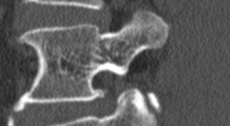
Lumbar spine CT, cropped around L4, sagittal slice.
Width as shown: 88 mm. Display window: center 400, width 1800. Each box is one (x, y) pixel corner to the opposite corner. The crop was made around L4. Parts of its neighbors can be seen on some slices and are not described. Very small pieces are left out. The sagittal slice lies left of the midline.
- Of L4, the slice shows the vertebral body, the left pedicle, the left superior articular process, the left lamina and pars region and the left inferior articular process.
Vertebral body of L4: box (14, 23) to (106, 111).
Left pedicle of L4: box (95, 31) to (119, 74).
Left superior articular process of L4: box (122, 9) to (170, 50).
Left lamina and pars region of L4: box (117, 29) to (144, 75).
Position of the left inferior articular process of L4: box (147, 92) to (161, 114).